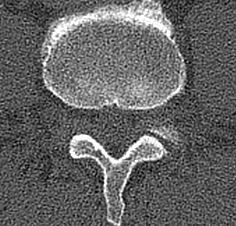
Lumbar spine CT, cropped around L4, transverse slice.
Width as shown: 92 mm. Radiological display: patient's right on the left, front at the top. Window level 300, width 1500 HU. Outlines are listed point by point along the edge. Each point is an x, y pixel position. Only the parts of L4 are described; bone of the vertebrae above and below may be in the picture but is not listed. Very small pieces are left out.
Position of the vertebral body of L4: outline (142, 0) (159, 1) (174, 23) (187, 63) (184, 92) (148, 111) (81, 110) (59, 102) (43, 86) (37, 61) (48, 26) (73, 12).
Position of the right lamina of L4: outline (81, 132) (95, 138) (106, 148) (111, 156) (116, 157) (114, 174) (103, 175) (100, 168) (92, 160) (74, 160) (69, 157) (69, 140) (72, 135).
The left lamina of L4 is at outline (145, 135) (167, 155) (155, 162) (140, 164) (131, 174) (114, 174) (116, 157) (120, 157) (129, 145).
The left inferior articular process of L4 is at outline (148, 136) (155, 136) (159, 139) (166, 148) (166, 152) (157, 148) (149, 140).
Spinous process of L4: outline (115, 173) (130, 174) (124, 192) (127, 207) (122, 225) (112, 225) (104, 220) (103, 175).
Findings: Parts of L4 on this slice: the vertebral body, both laminae, the left inferior articular process and the spinous process.